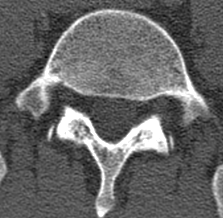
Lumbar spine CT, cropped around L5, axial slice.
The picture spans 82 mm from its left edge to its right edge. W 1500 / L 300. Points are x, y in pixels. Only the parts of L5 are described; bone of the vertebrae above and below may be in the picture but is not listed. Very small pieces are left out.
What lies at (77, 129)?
The right lamina and pars region of L5.
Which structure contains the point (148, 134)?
The left lamina and pars region of L5.
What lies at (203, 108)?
The left transverse process of L5.
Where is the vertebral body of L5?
(114, 52).
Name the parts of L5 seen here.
The vertebral body, both pedicles, both transverse processes, both laminae with the pars regions, the left inferior articular process and the spinous process.